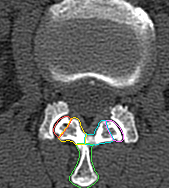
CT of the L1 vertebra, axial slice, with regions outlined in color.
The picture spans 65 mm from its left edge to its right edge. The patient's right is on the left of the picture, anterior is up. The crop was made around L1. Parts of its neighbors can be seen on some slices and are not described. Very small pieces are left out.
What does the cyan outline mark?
The left lamina of L1.
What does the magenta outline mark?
The left inferior articular process of L1.
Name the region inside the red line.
The right inferior articular process of L1.
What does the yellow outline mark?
The right lamina of L1.
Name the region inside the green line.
The spinous process of L1.